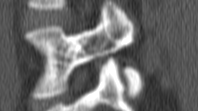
CT close-up of L5, sagittal slice.
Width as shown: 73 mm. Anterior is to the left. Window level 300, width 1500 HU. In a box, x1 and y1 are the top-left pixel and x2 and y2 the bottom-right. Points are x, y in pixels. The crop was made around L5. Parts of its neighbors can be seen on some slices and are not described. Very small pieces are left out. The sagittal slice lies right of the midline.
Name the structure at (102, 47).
The right lamina and pars region of L5.
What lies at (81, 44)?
The right pedicle of L5.
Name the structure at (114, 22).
The right superior articular process of L5.
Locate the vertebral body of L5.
Box x1=21 y1=23 x2=76 y2=102.